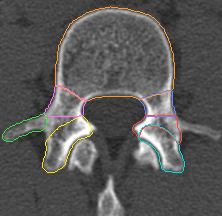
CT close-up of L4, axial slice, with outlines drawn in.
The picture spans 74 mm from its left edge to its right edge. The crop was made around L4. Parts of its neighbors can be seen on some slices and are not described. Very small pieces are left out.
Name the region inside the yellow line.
The right superior articular process of L4.
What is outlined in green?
The right transverse process of L4.
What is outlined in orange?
The vertebral body of L4.
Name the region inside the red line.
The left lamina and pars region of L4.
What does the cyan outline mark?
The left superior articular process of L4.
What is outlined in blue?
The left pedicle of L4.
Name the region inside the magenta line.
The right pedicle of L4.